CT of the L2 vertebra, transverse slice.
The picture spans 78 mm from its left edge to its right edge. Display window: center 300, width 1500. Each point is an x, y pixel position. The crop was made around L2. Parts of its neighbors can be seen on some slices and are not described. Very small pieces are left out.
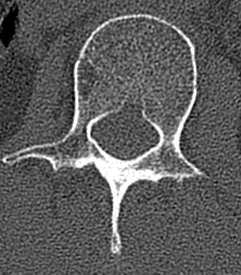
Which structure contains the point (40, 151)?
The right transverse process of L2.
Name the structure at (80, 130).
The right pedicle of L2.
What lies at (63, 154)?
The right lamina and pars region of L2.
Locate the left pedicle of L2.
(168, 139).
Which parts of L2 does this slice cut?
The vertebral body, both pedicles, both transverse processes, both laminae with the pars regions and the spinous process.
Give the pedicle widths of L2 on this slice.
On this slice the right pedicle is about 7 mm wide and the left pedicle about 8 mm.